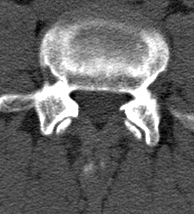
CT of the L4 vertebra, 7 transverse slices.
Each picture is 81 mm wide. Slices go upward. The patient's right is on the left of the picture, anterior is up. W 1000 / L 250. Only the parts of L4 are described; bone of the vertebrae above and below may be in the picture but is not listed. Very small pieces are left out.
Image 1, axial, parts of L4: both inferior articular processes.
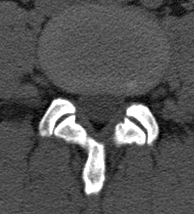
Image 2, axial, parts of L4: both laminae, both inferior articular processes and the spinous process.
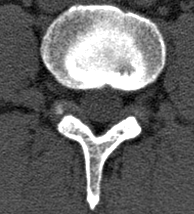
Image 3, axial, parts of L4: the vertebral body, both laminae and the spinous process.
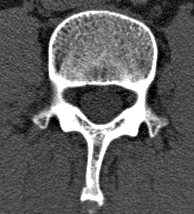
Image 4, axial, parts of L4: the vertebral body, both pedicles, the left transverse process, both laminae with the pars regions and the spinous process.
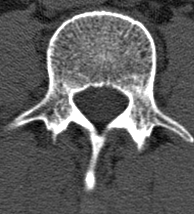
Image 5, axial, parts of L4: the vertebral body, both pedicles, both transverse processes, both superior articular processes, both laminae with the pars regions and the spinous process.
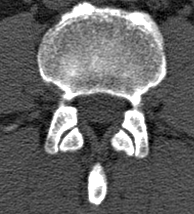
Image 6, axial, parts of L4: the vertebral body, both pedicles and both superior articular processes.
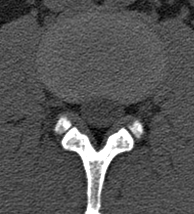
Image 7, axial, parts of L4: both superior articular processes.
On image 5 the right pedicle is about 11 mm wide and the left pedicle about 12 mm. The interpedicular distance on image 5 is about 22 mm. The bony canal measures about 16 mm from front to back in the midline. The body is about 46 mm wide and 32 mm deep at mid-height.